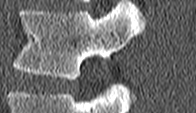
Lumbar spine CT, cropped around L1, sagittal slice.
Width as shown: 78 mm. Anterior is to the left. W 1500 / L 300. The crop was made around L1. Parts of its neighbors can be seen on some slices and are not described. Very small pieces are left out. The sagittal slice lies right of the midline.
The slice cuts L1 through the vertebral body, the right pedicle, the right superior articular process and the right lamina and pars region.